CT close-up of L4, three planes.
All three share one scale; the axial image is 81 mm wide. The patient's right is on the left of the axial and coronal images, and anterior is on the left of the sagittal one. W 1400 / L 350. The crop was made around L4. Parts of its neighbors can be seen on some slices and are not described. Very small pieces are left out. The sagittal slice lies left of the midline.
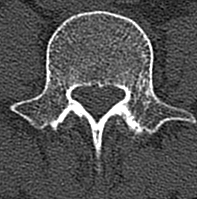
Image 1, axial, parts of L4: the vertebral body, both pedicles, both transverse processes, the left superior articular process, both laminae with the pars regions and the spinous process.
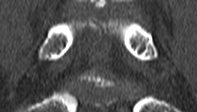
Image 2, coronal, parts of L4: the vertebral body and both pedicles.
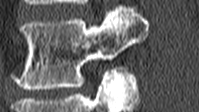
Image 3, sagittal, parts of L4: the vertebral body, the left pedicle, the left superior articular process and the left lamina and pars region.
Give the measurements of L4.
Summary: Widths on image 1: right pedicle about 12 mm, left pedicle about 13 mm. The interpedicular distance on image 1 is about 23 mm. Midline anteroposterior diameter of the bony canal: about 12 mm.